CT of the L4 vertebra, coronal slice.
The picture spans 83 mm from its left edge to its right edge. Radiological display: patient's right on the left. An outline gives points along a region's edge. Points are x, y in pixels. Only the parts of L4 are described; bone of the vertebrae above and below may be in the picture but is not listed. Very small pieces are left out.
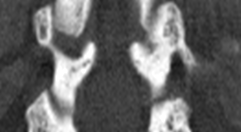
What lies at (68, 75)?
The right lamina and pars region of L4.
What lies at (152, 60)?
The left lamina and pars region of L4.
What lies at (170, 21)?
The left superior articular process of L4.
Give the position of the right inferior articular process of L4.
Outline 51,92 65,92 76,98 72,112 59,107.